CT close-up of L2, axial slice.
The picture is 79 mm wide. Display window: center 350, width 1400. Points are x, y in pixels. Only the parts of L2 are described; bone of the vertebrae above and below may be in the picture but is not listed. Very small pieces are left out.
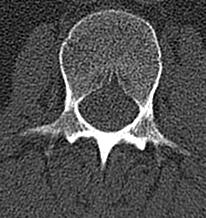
Vertebral body of L2: (112, 48).
The right pedicle of L2 is at (71, 107).
Left pedicle of L2: (145, 115).
The right transverse process of L2 is at (37, 130).
The right lamina and pars region of L2 is at (70, 128).
Position of the left lamina and pars region of L2: (138, 134).
The spinous process of L2 is at (103, 155).
Parts of L2 on this slice: the vertebral body, both pedicles, the right transverse process, both laminae with the pars regions and the spinous process. The interpedicular distance on this slice is about 22 mm.